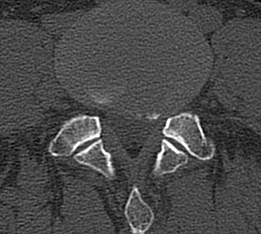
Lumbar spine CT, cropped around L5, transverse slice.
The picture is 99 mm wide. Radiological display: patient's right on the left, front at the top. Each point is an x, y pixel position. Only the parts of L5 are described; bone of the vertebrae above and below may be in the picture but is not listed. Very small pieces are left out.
Parts of L5 on this slice: the vertebral body and both superior articular processes.
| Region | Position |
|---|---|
| vertebral body of L5 | (99, 97) |
| right superior articular process of L5 | (76, 130) |
| left superior articular process of L5 | (185, 127) |